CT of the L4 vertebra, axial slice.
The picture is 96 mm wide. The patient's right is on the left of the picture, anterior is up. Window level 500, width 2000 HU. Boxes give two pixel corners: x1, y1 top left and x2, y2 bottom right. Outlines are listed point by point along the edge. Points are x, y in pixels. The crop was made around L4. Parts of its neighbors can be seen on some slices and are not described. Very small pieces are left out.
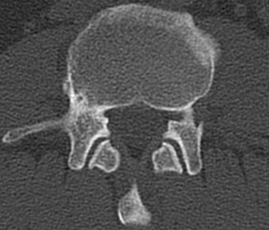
The slice cuts L4 through the vertebral body, both pedicles, the right transverse process, both superior articular processes and the right lamina and pars region.
Position of the vertebral body of L4: box x1=62 y1=1 x2=220 y2=114.
The right pedicle of L4 is at box x1=64 y1=104 x2=109 y2=120.
Left pedicle of L4: box x1=181 y1=112 x2=205 y2=120.
Right transverse process of L4: outline 64,116 62,127 40,130 25,135 13,143 2,142 4,134 15,127 38,124.
Right superior articular process of L4: box x1=66 y1=119 x2=111 y2=170.
Left superior articular process of L4: box x1=162 y1=119 x2=204 y2=176.
Right lamina and pars region of L4: box x1=61 y1=120 x2=92 y2=141.